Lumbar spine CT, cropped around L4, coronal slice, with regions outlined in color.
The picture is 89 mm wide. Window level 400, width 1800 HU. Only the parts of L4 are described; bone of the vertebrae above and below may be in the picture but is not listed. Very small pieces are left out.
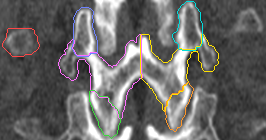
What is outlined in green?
The right inferior articular process of L4.
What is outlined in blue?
The right superior articular process of L4.
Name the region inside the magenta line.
The right lamina and pars region of L4.
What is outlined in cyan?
The left superior articular process of L4.
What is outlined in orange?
The left inferior articular process of L4.
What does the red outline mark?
The right transverse process of L4.
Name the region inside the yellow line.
The left lamina and pars region of L4.